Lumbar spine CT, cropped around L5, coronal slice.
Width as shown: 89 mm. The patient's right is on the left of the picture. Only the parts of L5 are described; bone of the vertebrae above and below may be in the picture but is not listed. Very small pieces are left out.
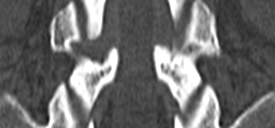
Findings: Parts of L5 on this slice: both superior articular processes, both laminae with the pars regions and both inferior articular processes.